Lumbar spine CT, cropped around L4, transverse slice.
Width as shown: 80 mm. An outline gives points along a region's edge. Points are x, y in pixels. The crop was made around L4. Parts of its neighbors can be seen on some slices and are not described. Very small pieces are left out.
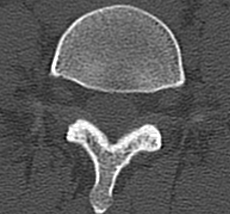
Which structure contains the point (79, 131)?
The right lamina of L4.
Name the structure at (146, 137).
The left lamina of L4.
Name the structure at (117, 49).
The vertebral body of L4.
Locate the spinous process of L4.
Outline (105, 160) (116, 160) (127, 167) (119, 176) (113, 189) (114, 204) (110, 211) (95, 213) (88, 204) (93, 184) (92, 169) (98, 162).